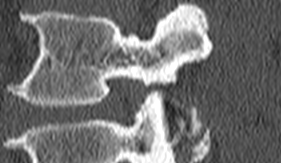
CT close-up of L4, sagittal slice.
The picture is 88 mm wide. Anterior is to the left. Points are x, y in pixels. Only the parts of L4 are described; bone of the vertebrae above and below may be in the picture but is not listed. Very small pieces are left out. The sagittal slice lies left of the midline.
- The slice cuts L4 through the vertebral body, the left pedicle, the left superior articular process and the left lamina and pars region.
Position of the vertebral body of L4: (76, 56).
Left pedicle of L4: (129, 63).
Left superior articular process of L4: (183, 34).
The left lamina and pars region of L4 is at (158, 71).